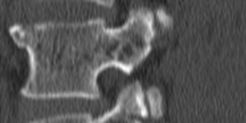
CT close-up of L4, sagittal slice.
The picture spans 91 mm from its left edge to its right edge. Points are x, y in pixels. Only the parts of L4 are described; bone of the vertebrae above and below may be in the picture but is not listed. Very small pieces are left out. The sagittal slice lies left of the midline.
The slice cuts L4 through the vertebral body, the left pedicle, the left superior articular process, the left lamina and pars region and the left inferior articular process.
{"vertebral body of L4": "(63, 56)", "left pedicle of L4": "(112, 47)", "left superior articular process of L4": "(140, 22)", "left lamina and pars region of L4": "(136, 54)", "left inferior articular process of L4": "(155, 98)"}